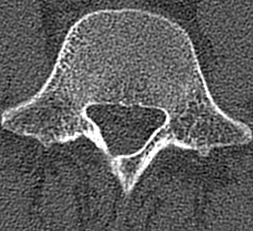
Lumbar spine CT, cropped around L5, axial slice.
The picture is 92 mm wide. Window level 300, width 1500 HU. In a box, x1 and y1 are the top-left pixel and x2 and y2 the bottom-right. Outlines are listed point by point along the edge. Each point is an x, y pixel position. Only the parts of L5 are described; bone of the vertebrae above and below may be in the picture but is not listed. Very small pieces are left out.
The slice cuts L5 through the vertebral body, both pedicles, both transverse processes, both laminae with the pars regions and the spinous process.
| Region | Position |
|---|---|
| vertebral body of L5 | box x1=49 y1=7 x2=208 y2=110 |
| right pedicle of L5 | box x1=31 y1=78 x2=91 y2=119 |
| left pedicle of L5 | box x1=157 y1=91 x2=219 y2=121 |
| right transverse process of L5 | box x1=0 y1=97 x2=46 y2=134 |
| left transverse process of L5 | box x1=211 y1=110 x2=252 y2=146 |
| right lamina and pars region of L5 | outline 44,114 89,118 97,123 111,154 125,155 124,173 112,173 111,158 83,137 67,144 40,145 35,137 |
| left lamina and pars region of L5 | box x1=124 y1=119 x2=216 y2=173 |
| spinous process of L5 | box x1=110 y1=172 x2=143 y2=194 |